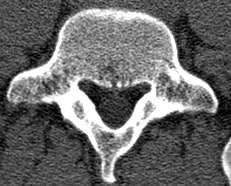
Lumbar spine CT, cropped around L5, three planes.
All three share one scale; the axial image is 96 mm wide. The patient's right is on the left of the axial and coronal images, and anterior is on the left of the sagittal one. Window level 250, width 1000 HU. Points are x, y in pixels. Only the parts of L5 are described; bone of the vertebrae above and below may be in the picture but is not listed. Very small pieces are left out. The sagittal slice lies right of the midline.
Image 1, axial, parts of L5: vertebral body of L5 at (108, 47); right pedicle of L5 at (57, 78); left pedicle of L5 at (171, 81); right transverse process of L5 at (25, 87); left transverse process of L5 at (201, 98); right lamina and pars region of L5 at (77, 108); left lamina and pars region of L5 at (152, 106); spinous process of L5 at (109, 153).
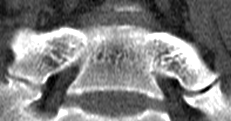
Image 2, coronal, parts of L5: vertebral body of L5 at (119, 57); right pedicle of L5 at (61, 51); left pedicle of L5 at (169, 48); right transverse process of L5 at (28, 46); left transverse process of L5 at (192, 60); right lamina and pars region of L5 at (32, 73); left lamina and pars region of L5 at (196, 80).
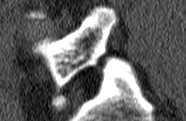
Image 3, sagittal, parts of L5: vertebral body of L5 at (50, 50); right pedicle of L5 at (76, 51); right superior articular process of L5 at (102, 18); right lamina and pars region of L5 at (99, 44).